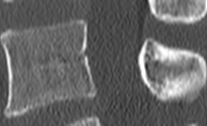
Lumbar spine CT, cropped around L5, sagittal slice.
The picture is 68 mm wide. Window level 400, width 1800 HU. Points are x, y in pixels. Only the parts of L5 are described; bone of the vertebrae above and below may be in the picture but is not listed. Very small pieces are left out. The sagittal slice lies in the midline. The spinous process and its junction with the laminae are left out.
Of L5, the slice shows the vertebral body. The body is about 29 mm high at the front, 26 mm centrally and 27 mm at the back.
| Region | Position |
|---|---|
| vertebral body of L5 | (48, 65) |